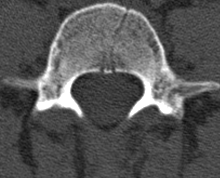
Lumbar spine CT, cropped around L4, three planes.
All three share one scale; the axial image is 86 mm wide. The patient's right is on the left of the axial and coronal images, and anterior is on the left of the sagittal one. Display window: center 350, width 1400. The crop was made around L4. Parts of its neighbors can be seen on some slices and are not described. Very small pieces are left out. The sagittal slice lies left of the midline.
Image 1, axial, parts of L4: the vertebral body, both pedicles, both transverse processes and both laminae with the pars regions.
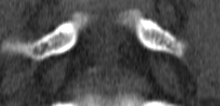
Image 2, coronal, parts of L4: the vertebral body, both pedicles and the right transverse process.
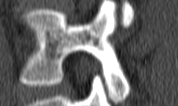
Image 3, sagittal, parts of L4: the vertebral body, the left pedicle, the left superior articular process, the left lamina and pars region and the left inferior articular process.
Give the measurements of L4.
On image 1 the right pedicle is about 13 mm wide and the left pedicle about 13 mm. The interpedicular distance on image 1 is about 27 mm.